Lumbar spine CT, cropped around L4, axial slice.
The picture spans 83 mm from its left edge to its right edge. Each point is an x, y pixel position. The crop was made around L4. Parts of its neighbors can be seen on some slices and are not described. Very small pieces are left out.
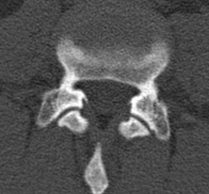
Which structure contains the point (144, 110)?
The left superior articular process of L4.
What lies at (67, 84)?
The right pedicle of L4.
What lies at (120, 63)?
The vertebral body of L4.
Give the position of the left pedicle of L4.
(148, 91).
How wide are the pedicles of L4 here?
Widths on this slice: right pedicle about 6 mm, left pedicle about 7 mm.